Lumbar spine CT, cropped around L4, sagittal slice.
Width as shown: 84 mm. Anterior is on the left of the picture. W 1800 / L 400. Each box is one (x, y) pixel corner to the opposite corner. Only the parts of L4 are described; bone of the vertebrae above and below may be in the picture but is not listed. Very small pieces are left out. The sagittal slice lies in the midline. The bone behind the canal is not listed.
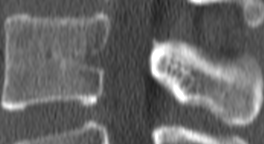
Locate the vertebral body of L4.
Box (0, 11) to (112, 112).
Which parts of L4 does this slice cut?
The vertebral body.
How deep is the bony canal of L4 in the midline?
Midline anteroposterior diameter of the bony canal: about 15 mm.